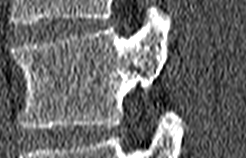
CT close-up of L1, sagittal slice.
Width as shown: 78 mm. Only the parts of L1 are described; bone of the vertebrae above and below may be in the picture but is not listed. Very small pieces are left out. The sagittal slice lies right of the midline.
Findings: The slice cuts L1 through the vertebral body, the right pedicle, the right superior articular process and the right lamina and pars region.